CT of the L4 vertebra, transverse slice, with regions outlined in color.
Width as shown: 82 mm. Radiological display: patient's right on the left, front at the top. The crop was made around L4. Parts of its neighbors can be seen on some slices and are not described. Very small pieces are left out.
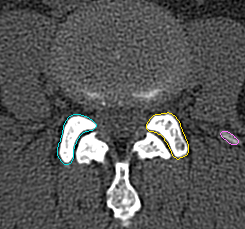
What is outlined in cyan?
The right superior articular process of L4.
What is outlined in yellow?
The left superior articular process of L4.
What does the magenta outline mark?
The left transverse process of L4.